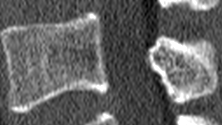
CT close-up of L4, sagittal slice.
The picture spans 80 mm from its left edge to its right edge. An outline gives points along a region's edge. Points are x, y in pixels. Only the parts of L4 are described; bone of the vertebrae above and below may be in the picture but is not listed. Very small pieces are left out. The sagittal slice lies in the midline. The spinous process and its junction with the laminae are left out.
Of L4, the slice shows the vertebral body. The bony canal measures about 15 mm from front to back in the midline.
Vertebral body of L4: outline (84, 13) (102, 18) (108, 93) (64, 91) (29, 113) (13, 113) (6, 107) (10, 78) (0, 32) (12, 24) (61, 24).